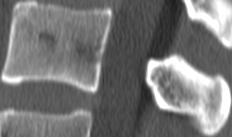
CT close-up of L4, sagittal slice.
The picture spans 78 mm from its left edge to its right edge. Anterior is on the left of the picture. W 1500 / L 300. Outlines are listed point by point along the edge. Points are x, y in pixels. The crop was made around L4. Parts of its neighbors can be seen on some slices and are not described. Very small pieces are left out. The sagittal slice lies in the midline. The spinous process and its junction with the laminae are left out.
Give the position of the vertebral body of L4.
Outline 16,1 114,9 95,95 64,83 0,81.
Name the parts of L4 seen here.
The vertebral body.
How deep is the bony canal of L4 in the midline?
The bony canal measures about 16 mm from front to back in the midline.